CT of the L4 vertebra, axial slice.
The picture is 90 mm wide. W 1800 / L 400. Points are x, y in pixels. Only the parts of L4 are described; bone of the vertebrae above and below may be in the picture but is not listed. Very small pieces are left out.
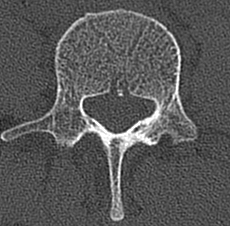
Of L4, the slice shows the vertebral body, both pedicles, both transverse processes, both laminae with the pars regions and the spinous process. Widths on this slice: right pedicle about 11 mm, left pedicle about 11 mm.
{"vertebral body of L4": "(120, 52)", "right pedicle of L4": "(65, 105)", "left pedicle of L4": "(172, 109)", "right transverse process of L4": "(43, 124)", "left transverse process of L4": "(191, 130)", "right lamina and pars region of L4": "(66, 131)", "left lamina and pars region of L4": "(148, 131)", "spinous process of L4": "(114, 160)"}